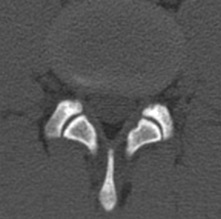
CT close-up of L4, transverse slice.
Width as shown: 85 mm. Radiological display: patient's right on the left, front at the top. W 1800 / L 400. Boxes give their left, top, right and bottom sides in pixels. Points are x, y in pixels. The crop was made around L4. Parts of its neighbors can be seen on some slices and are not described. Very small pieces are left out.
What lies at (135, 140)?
The left lamina of L4.
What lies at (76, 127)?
The right inferior articular process of L4.
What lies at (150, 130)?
The left inferior articular process of L4.
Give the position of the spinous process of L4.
Box left=98, top=158, right=118, bottom=211.
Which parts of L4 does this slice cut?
Both laminae, both inferior articular processes and the spinous process.